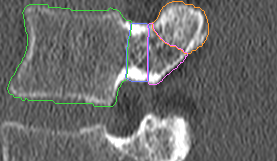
Lumbar spine CT, cropped around L2, sagittal slice, with colored outlines.
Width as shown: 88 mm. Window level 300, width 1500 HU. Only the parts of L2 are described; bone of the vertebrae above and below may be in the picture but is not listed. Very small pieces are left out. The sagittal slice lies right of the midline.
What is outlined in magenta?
The right lamina and pars region of L2.
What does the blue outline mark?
The right pedicle of L2.
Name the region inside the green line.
The vertebral body of L2.
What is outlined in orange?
The right superior articular process of L2.